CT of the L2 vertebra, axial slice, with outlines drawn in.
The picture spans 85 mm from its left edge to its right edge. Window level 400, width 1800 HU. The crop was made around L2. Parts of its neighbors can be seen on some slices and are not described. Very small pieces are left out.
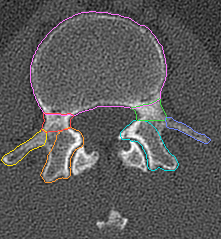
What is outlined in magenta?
The vertebral body of L2.
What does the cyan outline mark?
The left superior articular process of L2.
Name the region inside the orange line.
The right superior articular process of L2.
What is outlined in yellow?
The right transverse process of L2.
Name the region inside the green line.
The left pedicle of L2.
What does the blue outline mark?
The left transverse process of L2.
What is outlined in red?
The right pedicle of L2.